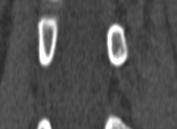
CT close-up of L1, coronal slice.
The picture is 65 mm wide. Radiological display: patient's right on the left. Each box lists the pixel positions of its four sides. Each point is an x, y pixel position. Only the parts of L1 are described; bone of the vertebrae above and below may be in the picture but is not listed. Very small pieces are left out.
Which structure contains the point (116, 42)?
The left pedicle of L1.
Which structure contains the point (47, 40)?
The right pedicle of L1.
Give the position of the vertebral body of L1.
Box left=37, top=15, right=59, bottom=31.
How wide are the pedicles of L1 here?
On this slice the right pedicle is about 8 mm wide and the left pedicle about 8 mm.